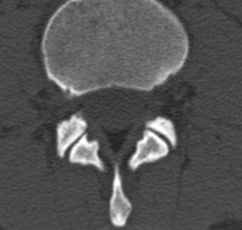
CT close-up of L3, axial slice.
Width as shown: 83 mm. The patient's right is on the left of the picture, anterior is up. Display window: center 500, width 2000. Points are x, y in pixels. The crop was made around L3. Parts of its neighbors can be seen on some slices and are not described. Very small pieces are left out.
The slice cuts L3 through both laminae, both inferior articular processes and the spinous process.
The right lamina of L3 is at (92, 158).
The left lamina of L3 is at (143, 153).
The right inferior articular process of L3 is at (78, 151).
Position of the left inferior articular process of L3: (160, 148).
Spinous process of L3: (120, 208).